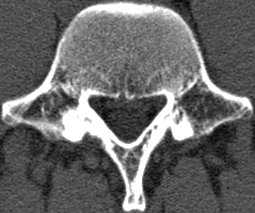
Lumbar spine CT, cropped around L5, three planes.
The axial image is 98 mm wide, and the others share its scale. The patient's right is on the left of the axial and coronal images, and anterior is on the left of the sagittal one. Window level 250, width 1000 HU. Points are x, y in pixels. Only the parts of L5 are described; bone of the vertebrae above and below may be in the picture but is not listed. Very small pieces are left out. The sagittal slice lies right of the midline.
Image 1, axial, parts of L5: vertebral body of L5 at (141, 50); right pedicle of L5 at (59, 90); left pedicle of L5 at (195, 89); right transverse process of L5 at (25, 111); left transverse process of L5 at (230, 106); right lamina and pars region of L5 at (58, 120); left lamina and pars region of L5 at (184, 119); spinous process of L5 at (132, 169).
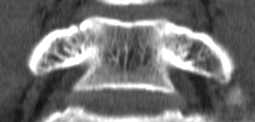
Image 2, coronal, parts of L5: vertebral body of L5 at (124, 55); right pedicle of L5 at (63, 48); left pedicle of L5 at (190, 52); right transverse process of L5 at (34, 69); left transverse process of L5 at (223, 72).
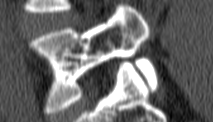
Image 3, sagittal, parts of L5: vertebral body of L5 at (59, 47); right pedicle of L5 at (92, 41); right superior articular process of L5 at (130, 23); right lamina and pars region of L5 at (115, 52); right inferior articular process of L5 at (147, 69).
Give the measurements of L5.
The bony canal measures about 16 mm from front to back in the midline.